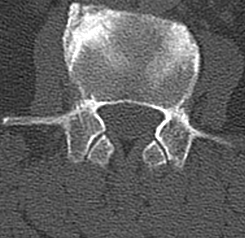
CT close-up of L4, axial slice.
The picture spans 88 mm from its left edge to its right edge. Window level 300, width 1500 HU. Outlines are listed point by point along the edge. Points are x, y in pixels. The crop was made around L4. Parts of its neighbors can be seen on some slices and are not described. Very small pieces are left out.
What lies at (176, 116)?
The left pedicle of L4.
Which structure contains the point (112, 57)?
The vertebral body of L4.
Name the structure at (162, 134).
The left superior articular process of L4.
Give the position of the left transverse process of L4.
Outline (191, 124) (198, 130) (202, 130) (204, 133) (208, 134) (209, 135) (211, 135) (214, 137) (219, 138) (222, 141) (224, 141) (225, 143) (220, 143) (216, 141) (213, 141) (211, 139) (209, 139) (205, 137) (194, 137) (193, 136) (194, 134) (192, 132) (193, 132) (189, 129) (189, 126) (190, 126).
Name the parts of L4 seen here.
The vertebral body, both pedicles, both transverse processes, both superior articular processes and both laminae with the pars regions.
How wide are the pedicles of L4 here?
Widths on this slice: right pedicle about 9 mm, left pedicle about 8 mm.